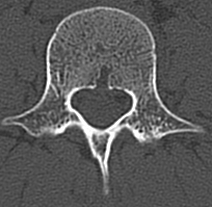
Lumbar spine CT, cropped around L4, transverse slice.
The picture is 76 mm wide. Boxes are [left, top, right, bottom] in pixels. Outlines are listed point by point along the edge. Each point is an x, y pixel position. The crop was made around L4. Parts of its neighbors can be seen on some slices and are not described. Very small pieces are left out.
{"vertebral body of L4": "box [45, 6, 158, 96]", "right pedicle of L4": "box [34, 85, 77, 110]", "left pedicle of L4": "box [123, 89, 173, 115]", "right transverse process of L4": "outline 33,107 34,110 27,132 17,125 2,124 4,118 21,114", "left transverse process of L4": "box [168, 113, 207, 134]", "left superior articular process of L4": "box [135, 133, 160, 147]", "right lamina and pars region of L4": "box [27, 110, 101, 146]", "left lamina and pars region of L4": "box [101, 115, 176, 146]", "spinous process of L4": "box [88, 145, 112, 195]"}
Parts of L4 on this slice: the vertebral body, both pedicles, both transverse processes, the left superior articular process, both laminae with the pars regions and the spinous process. The interpedicular distance on this slice is about 21 mm.